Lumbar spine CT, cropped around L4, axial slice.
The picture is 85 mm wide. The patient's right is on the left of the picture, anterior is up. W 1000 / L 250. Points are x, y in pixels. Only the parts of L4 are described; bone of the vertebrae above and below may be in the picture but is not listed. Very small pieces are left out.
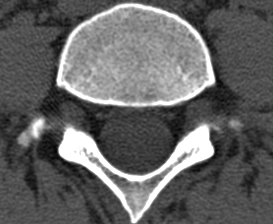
Parts of L4 on this slice: the vertebral body, both laminae and the spinous process.
The vertebral body of L4 is at (132, 55).
The right lamina of L4 is at (76, 146).
Left lamina of L4: (195, 147).
Spinous process of L4: (135, 202).